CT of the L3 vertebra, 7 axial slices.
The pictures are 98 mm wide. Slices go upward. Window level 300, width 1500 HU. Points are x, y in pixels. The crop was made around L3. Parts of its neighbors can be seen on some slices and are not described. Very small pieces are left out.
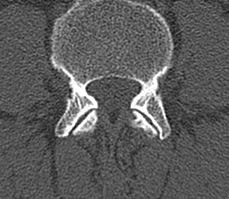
Image 1, axial, parts of L3: right inferior articular process of L3 at (87, 125); left inferior articular process of L3 at (139, 121).
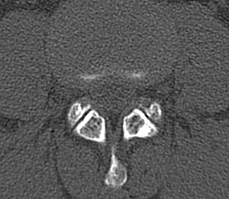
Image 2, axial, parts of L3: right lamina of L3 at (97, 133); left lamina of L3 at (130, 128); right inferior articular process of L3 at (83, 127); left inferior articular process of L3 at (148, 129); spinous process of L3 at (116, 176).
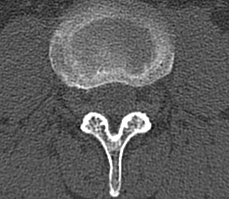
Image 3, axial, parts of L3: vertebral body of L3 at (80, 54); right lamina of L3 at (95, 124); left lamina of L3 at (134, 123); spinous process of L3 at (114, 151).
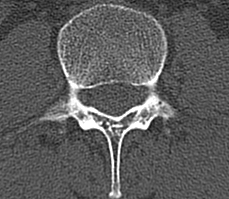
Image 4, axial, parts of L3: vertebral body of L3 at (107, 43); right pedicle of L3 at (72, 99); left pedicle of L3 at (153, 97); right transverse process of L3 at (48, 116); right lamina and pars region of L3 at (88, 118); left lamina and pars region of L3 at (140, 117); spinous process of L3 at (114, 145).
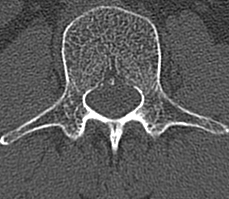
Image 5, axial, parts of L3: vertebral body of L3 at (107, 45); right pedicle of L3 at (68, 99); left pedicle of L3 at (157, 96); right transverse process of L3 at (45, 119); left transverse process of L3 at (185, 118); right superior articular process of L3 at (75, 137); left superior articular process of L3 at (153, 135); right lamina and pars region of L3 at (72, 121); left lamina and pars region of L3 at (158, 118); spinous process of L3 at (115, 136).
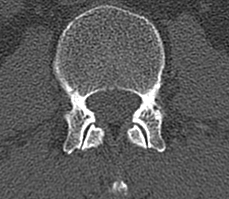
Image 6, axial, parts of L3: vertebral body of L3 at (107, 47); right pedicle of L3 at (79, 101); left pedicle of L3 at (151, 99); right superior articular process of L3 at (78, 122); left superior articular process of L3 at (150, 124); right lamina and pars region of L3 at (66, 116); left lamina and pars region of L3 at (157, 111).
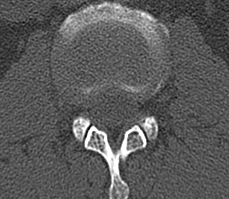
Image 7, axial, parts of L3: vertebral body of L3 at (106, 14); right superior articular process of L3 at (80, 124); left superior articular process of L3 at (149, 123).
Widths on image 5: right pedicle about 11 mm, left pedicle about 10 mm. The interpedicular distance on image 5 is about 22 mm. The bony canal measures about 14 mm from front to back in the midline. The body is about 44 mm wide and 34 mm deep at mid-height.